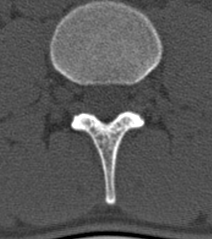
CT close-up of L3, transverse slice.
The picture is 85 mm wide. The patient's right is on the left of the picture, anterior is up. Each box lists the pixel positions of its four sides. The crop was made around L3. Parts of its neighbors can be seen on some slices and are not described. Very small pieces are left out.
- Of L3, the slice shows the vertebral body, both laminae and the spinous process.
Vertebral body of L3: box left=48, top=0, right=164, bottom=86.
Position of the right lamina of L3: box left=70, top=112, right=108, bottom=142.
The left lamina of L3 is at box left=108, top=110, right=146, bottom=142.
The spinous process of L3 is at box left=94, top=142, right=121, bottom=204.